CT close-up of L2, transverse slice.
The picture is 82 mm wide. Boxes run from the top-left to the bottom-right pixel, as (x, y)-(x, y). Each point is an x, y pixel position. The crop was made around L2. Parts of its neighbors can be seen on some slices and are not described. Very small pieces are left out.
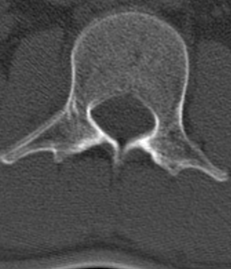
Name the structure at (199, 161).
The left transverse process of L2.
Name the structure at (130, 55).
The vertebral body of L2.
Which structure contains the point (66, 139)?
The right lamina and pars region of L2.
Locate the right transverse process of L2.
Box (0, 121)-(54, 165).
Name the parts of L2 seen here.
The vertebral body, both pedicles, both transverse processes and both laminae with the pars regions.
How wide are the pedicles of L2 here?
On this slice the right pedicle is about 10 mm wide and the left pedicle about 11 mm.